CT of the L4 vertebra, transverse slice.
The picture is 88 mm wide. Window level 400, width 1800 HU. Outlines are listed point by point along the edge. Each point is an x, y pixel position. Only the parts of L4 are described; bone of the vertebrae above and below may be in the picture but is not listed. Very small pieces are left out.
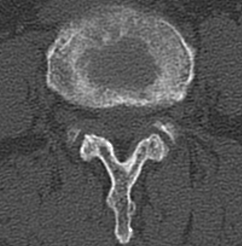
Findings: Of L4, the slice shows the vertebral body, both laminae and the spinous process.
Vertebral body of L4: outline 120,4 160,14 196,49 195,83 182,103 153,113 91,113 65,105 46,88 46,52 56,29 98,6.
Position of the right lamina of L4: outline 86,133 93,133 113,143 115,153 123,164 123,175 109,175 97,158 87,163 80,159 79,143.
Left lamina of L4: outline 151,133 161,134 170,146 169,154 163,161 148,161 141,175 124,175 122,161 130,155 139,140.
Spinous process of L4: outline 123,174 140,175 131,195 132,200 137,204 137,210 130,224 134,229 135,237 129,245 122,245 115,242 113,235 114,215 108,209 106,203 107,193 111,187 108,175.